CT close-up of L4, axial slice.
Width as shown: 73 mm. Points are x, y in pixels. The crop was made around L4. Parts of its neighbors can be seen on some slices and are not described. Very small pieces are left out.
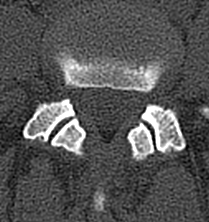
The right lamina of L4 is at (75, 146).
The left lamina of L4 is at (138, 153).
Position of the right inferior articular process of L4: (70, 130).
Left inferior articular process of L4: (143, 133).
Position of the spinous process of L4: (100, 199).
- The slice cuts L4 through both laminae, both inferior articular processes and the spinous process.